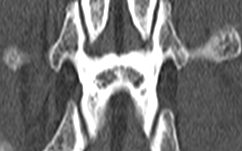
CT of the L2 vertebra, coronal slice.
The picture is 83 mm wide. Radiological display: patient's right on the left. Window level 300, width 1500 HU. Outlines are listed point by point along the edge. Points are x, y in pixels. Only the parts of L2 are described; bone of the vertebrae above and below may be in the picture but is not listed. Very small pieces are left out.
Of L2, the slice shows both transverse processes, both superior articular processes, both laminae with the pars regions and both inferior articular processes.
Position of the right transverse process of L2: outline (9, 48) (18, 48) (25, 56) (24, 64) (16, 71) (12, 71) (3, 60) (4, 52).
Position of the left transverse process of L2: outline (225, 27) (234, 27) (239, 32) (241, 40) (241, 54) (223, 63) (195, 58) (194, 51) (204, 44) (211, 33).
The right superior articular process of L2 is at outline (71, 0) (79, 0) (80, 3) (85, 43) (70, 43) (59, 33) (64, 10).
The left superior articular process of L2 is at outline (159, 0) (169, 0) (172, 3) (177, 32) (166, 46) (151, 43).
Position of the right lamina and pars region of L2: outline (59, 33) (71, 43) (85, 43) (91, 56) (100, 57) (108, 51) (118, 54) (118, 93) (108, 103) (100, 130) (91, 110) (80, 104) (81, 88) (73, 66) (67, 62) (57, 75) (47, 68) (47, 51).
Position of the left lamina and pars region of L2: outline (176, 33) (194, 50) (195, 59) (180, 72) (170, 60) (164, 64) (158, 87) (161, 103) (142, 127) (128, 94) (118, 91) (118, 54) (148, 48) (151, 43) (165, 46).
Position of the right inferior articular process of L2: outline (83, 103) (93, 112) (100, 130) (98, 138) (92, 142) (88, 138) (81, 116) (80, 104).
Position of the left inferior articular process of L2: outline (155, 109) (159, 109) (159, 114) (152, 135) (147, 138) (143, 133) (143, 124) (147, 115).